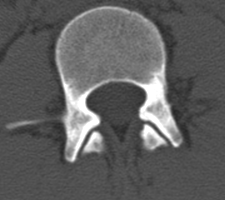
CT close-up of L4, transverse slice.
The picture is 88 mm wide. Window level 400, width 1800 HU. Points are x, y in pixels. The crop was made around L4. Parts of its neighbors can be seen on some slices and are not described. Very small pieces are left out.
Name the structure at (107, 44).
The vertebral body of L4.
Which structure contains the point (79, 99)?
The right pedicle of L4.
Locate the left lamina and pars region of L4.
(163, 102).
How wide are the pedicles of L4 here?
On this slice the right pedicle is about 9 mm wide and the left pedicle about 8 mm.